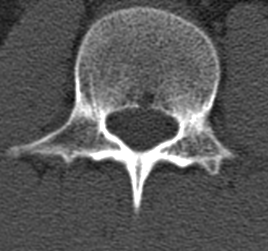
CT close-up of L3, axial slice.
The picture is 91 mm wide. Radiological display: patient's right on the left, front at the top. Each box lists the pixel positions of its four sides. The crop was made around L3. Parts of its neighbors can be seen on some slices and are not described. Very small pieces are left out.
Vertebral body of L3: box left=73, top=6, right=221, bottom=117.
Right pedicle of L3: box left=53, top=99, right=112, bottom=137.
Position of the left pedicle of L3: box left=172, top=112, right=220, bottom=143.
Right transverse process of L3: box left=9, top=133, right=56, bottom=156.
Position of the right lamina and pars region of L3: box left=54, top=129, right=140, bottom=173.
Left lamina and pars region of L3: box left=139, top=134, right=227, bottom=176.
The spinous process of L3 is at box left=128, top=173, right=150, bottom=214.
Findings: Of L3, the slice shows the vertebral body, both pedicles, the right transverse process, both laminae with the pars regions and the spinous process. On this slice the right pedicle is about 13 mm wide and the left pedicle about 11 mm. On this slice the pedicles lie about 24 mm apart.